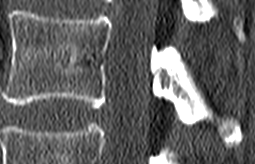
CT close-up of L3, sagittal slice.
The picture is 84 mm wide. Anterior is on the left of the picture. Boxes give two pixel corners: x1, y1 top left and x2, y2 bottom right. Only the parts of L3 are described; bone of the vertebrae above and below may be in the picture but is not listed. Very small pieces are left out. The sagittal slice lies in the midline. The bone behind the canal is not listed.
The vertebral body of L3 is at box x1=1 y1=11 x2=114 y2=108.
- Of L3, the slice shows the vertebral body.
- Body height: about 32 mm anterior, 26 mm central, 31 mm posterior.
- The bony canal measures about 15 mm from front to back in the midline.